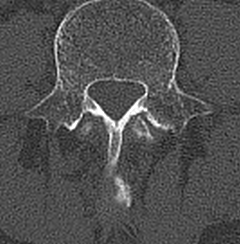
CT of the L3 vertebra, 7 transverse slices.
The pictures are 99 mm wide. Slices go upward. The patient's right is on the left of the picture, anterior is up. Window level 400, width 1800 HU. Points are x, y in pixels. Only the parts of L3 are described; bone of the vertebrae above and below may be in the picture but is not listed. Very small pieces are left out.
Image 1, axial, parts of L3: right inferior articular process of L3 at (88, 127); left inferior articular process of L3 at (141, 130).
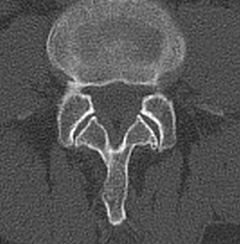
Image 2, axial, parts of L3: right lamina of L3 at (101, 144); left lamina of L3 at (131, 140); right inferior articular process of L3 at (85, 135); left inferior articular process of L3 at (147, 133); spinous process of L3 at (115, 189).
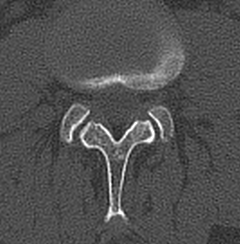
Image 3, axial, parts of L3: vertebral body of L3 at (171, 59); right lamina of L3 at (100, 138); left lamina of L3 at (137, 133); right inferior articular process of L3 at (83, 133); left inferior articular process of L3 at (150, 126); spinous process of L3 at (116, 162).
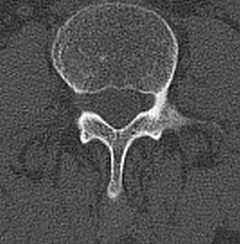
Image 4, axial, parts of L3: vertebral body of L3 at (111, 45); left pedicle of L3 at (160, 108); right lamina of L3 at (94, 127); left lamina and pars region of L3 at (153, 128); spinous process of L3 at (115, 187).
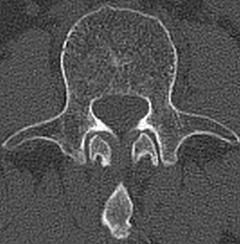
Image 5, axial, parts of L3: vertebral body of L3 at (109, 51); right pedicle of L3 at (73, 107); left pedicle of L3 at (164, 107); right transverse process of L3 at (46, 129); left transverse process of L3 at (194, 120); right superior articular process of L3 at (75, 149); left superior articular process of L3 at (168, 151); right lamina and pars region of L3 at (67, 126); left lamina and pars region of L3 at (177, 127).
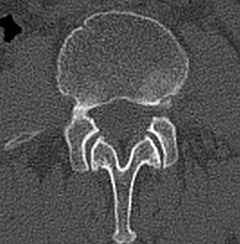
Image 6, axial, parts of L3: vertebral body of L3 at (117, 55); right pedicle of L3 at (82, 113); right transverse process of L3 at (20, 139); right superior articular process of L3 at (77, 141); left superior articular process of L3 at (160, 128); right lamina and pars region of L3 at (73, 122).
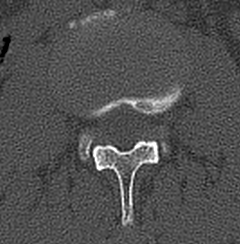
Image 7, axial, parts of L3: vertebral body of L3 at (99, 19); right superior articular process of L3 at (85, 141); left superior articular process of L3 at (165, 146).
Widths on image 5: right pedicle about 12 mm, left pedicle about 12 mm. On image 5 the pedicles lie about 22 mm apart. The body is about 49 mm wide and 34 mm deep at mid-height.